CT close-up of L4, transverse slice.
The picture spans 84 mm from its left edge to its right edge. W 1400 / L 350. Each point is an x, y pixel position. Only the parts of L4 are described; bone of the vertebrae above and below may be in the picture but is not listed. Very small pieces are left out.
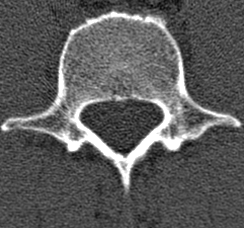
The slice cuts L4 through the vertebral body, both pedicles, both transverse processes, both laminae with the pars regions and the spinous process. On this slice the right pedicle is about 11 mm wide and the left pedicle about 12 mm. On this slice the pedicles lie about 27 mm apart.
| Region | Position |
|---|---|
| vertebral body of L4 | (118, 56) |
| right pedicle of L4 | (60, 110) |
| left pedicle of L4 | (186, 107) |
| right transverse process of L4 | (38, 122) |
| left transverse process of L4 | (210, 118) |
| right lamina and pars region of L4 | (74, 136) |
| left lamina and pars region of L4 | (171, 135) |
| spinous process of L4 | (125, 179) |